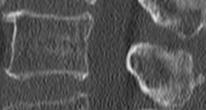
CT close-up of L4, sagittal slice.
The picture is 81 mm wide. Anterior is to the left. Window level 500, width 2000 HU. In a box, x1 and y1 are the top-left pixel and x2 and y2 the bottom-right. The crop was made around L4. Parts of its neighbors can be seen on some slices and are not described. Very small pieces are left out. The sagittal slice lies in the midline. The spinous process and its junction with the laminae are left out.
The slice cuts L4 through the vertebral body. The body is about 28 mm high at the front, 24 mm centrally and 27 mm at the back. The bony canal measures about 16 mm from front to back in the midline.
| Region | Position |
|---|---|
| vertebral body of L4 | box x1=1 y1=7 x2=95 y2=81 |